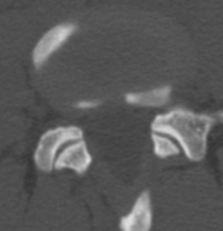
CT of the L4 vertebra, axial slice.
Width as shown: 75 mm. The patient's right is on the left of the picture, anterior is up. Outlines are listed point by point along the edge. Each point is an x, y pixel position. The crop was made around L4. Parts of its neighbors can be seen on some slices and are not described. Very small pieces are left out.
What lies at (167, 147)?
The left inferior articular process of L4.
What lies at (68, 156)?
The right inferior articular process of L4.
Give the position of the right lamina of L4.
Outline (86, 147) (93, 155) (94, 161) (86, 174) (81, 178) (68, 168) (78, 161) (84, 154).
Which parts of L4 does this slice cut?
The vertebral body, both laminae and both inferior articular processes.